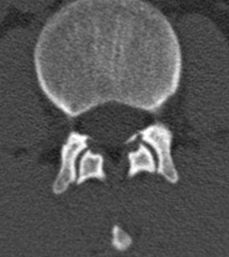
Lumbar spine CT, cropped around L2, transverse slice.
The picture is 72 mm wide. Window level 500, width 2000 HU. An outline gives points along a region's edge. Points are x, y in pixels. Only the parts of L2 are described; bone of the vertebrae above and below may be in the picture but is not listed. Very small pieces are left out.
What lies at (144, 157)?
The left inferior articular process of L2.
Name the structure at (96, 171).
The right lamina of L2.
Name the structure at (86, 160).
The right inferior articular process of L2.
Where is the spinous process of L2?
Outline 115,223 133,239 133,244 126,251 115,250 110,245 110,230.